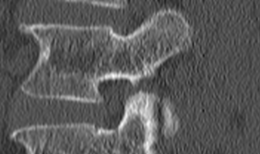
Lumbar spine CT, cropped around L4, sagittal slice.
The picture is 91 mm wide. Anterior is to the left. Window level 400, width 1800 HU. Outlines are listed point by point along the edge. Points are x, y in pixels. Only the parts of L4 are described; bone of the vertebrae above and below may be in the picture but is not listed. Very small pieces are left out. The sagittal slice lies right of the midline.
Of L4, the slice shows the vertebral body, the right pedicle, the right superior articular process, the right lamina and pars region and the right inferior articular process.
Vertebral body of L4: outline (19, 22) (112, 25) (115, 41) (100, 87) (105, 102) (59, 103) (16, 91) (37, 56) (36, 42) (19, 33).
The right pedicle of L4 is at outline (116, 33) (124, 36) (134, 33) (138, 36) (133, 46) (130, 67) (132, 85) (124, 80) (107, 82) (105, 64).
Right superior articular process of L4: outline (159, 8) (181, 11) (196, 30) (188, 52) (164, 61) (133, 33) (144, 16).
Position of the right lamina and pars region of L4: outline (139, 37) (150, 46) (163, 62) (155, 77) (147, 77) (146, 80) (133, 85) (131, 67) (134, 46).
Right inferior articular process of L4: outline (161, 98) (171, 103) (181, 120) (172, 140) (161, 137).